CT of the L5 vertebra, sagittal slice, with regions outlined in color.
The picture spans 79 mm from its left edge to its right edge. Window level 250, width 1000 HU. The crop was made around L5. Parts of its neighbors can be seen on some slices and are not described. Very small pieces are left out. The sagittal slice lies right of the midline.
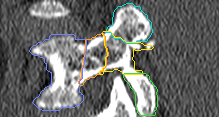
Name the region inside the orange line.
The right pedicle of L5.
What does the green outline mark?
The right inferior articular process of L5.
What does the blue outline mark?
The vertebral body of L5.
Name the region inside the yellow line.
The right lamina and pars region of L5.
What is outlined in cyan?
The right superior articular process of L5.